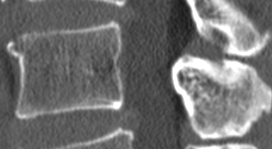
CT of the L4 vertebra, sagittal slice.
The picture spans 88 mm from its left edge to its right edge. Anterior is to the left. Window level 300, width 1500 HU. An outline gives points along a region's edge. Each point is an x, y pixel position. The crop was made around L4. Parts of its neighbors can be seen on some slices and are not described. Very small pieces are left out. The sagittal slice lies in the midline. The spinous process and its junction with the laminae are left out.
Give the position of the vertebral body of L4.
Outline 110,21 124,29 124,109 18,120 18,67 6,44 32,30.
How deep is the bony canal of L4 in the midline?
The bony canal measures about 16 mm from front to back in the midline.